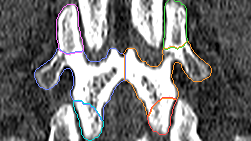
CT close-up of L4, coronal slice, with outlines drawn in.
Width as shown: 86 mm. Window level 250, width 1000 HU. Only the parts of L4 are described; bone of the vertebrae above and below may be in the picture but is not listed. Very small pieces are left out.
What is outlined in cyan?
The right inferior articular process of L4.
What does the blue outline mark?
The right lamina and pars region of L4.
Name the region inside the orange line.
The left lamina and pars region of L4.
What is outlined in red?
The left inferior articular process of L4.
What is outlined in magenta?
The right superior articular process of L4.
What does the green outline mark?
The left superior articular process of L4.